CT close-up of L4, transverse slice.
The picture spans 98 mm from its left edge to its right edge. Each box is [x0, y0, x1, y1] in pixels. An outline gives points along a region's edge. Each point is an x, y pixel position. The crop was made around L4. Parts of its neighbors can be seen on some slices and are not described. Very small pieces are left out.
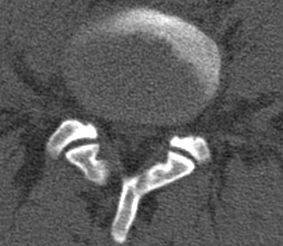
Parts of L4 on this slice: the vertebral body, both laminae, both inferior articular processes and the spinous process.
{"vertebral body of L4": "outline 126,7 149,7 173,14 207,34 222,55 224,86 219,95 206,99 195,70 175,57 167,45 125,34 99,34 82,41 76,39 87,23 119,13", "right lamina of L4": "box [72, 158, 110, 187]; box [121, 176, 131, 193]", "left lamina of L4": "box [129, 156, 183, 194]", "right inferior articular process of L4": "box [65, 141, 100, 165]", "left inferior articular process of L4": "box [168, 149, 196, 177]", "spinous process of L4": "box [109, 193, 145, 243]"}